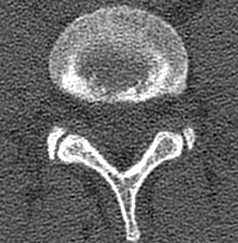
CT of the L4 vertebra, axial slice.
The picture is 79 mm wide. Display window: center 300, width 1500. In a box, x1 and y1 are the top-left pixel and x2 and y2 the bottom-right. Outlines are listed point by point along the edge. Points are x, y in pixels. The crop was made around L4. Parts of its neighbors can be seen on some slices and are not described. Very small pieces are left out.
Position of the vertebral body of L4: box x1=47 y1=1 x2=190 y2=104.
Position of the right lamina of L4: outline 72,134 83,136 113,164 126,169 127,186 117,186 113,191 91,169 81,164 65,166 73,150.
Left lamina of L4: outline 160,129 170,130 168,132 174,140 183,146 183,155 158,167 140,190 134,186 127,186 126,168 142,155.
Position of the right inferior articular process of L4: box x1=56 y1=134 x2=73 y2=166.
The left inferior articular process of L4 is at box x1=168 y1=131 x2=184 y2=146.
Spinous process of L4: box x1=111 y1=186 x2=142 y2=242.
Findings: The slice cuts L4 through the vertebral body, both laminae, both inferior articular processes and the spinous process.